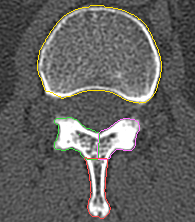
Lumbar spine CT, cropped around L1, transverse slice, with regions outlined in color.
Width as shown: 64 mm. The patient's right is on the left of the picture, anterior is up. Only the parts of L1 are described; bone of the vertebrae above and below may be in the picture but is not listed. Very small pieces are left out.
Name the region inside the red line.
The spinous process of L1.
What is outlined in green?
The right lamina of L1.
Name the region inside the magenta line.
The left lamina of L1.
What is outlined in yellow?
The vertebral body of L1.